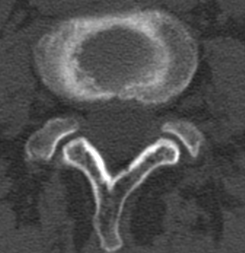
CT close-up of L4, axial slice.
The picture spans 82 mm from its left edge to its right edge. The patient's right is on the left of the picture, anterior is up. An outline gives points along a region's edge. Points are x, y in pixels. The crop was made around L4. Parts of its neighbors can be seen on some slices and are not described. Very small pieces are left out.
Vertebral body of L4: outline 150,4 164,4 181,16 201,50 191,84 169,102 144,105 116,100 122,87 147,68 153,52 142,38 123,30 110,30 90,39 79,56 79,62 94,71 100,83 115,90 110,102 59,98 35,73 30,48 60,17.
Position of the right lamina of L4: outline 79,137 92,140 103,154 112,175 116,175 114,192 93,194 87,177 74,169 80,146.
Left lamina of L4: outline 157,137 163,137 162,155 166,166 158,168 147,182 131,192 114,192 116,174.
The right inferior articular process of L4 is at outline 75,137 80,139 76,167 72,169 58,167 57,157 62,145.
Position of the left inferior articular process of L4: outline 163,137 176,138 182,146 182,157 175,166 169,167 163,163.
Spinous process of L4: outline 106,191 131,192 119,231 125,247 115,252 99,249 99,240 90,221 94,204 92,193.
Parts of L4 on this slice: the vertebral body, both laminae, both inferior articular processes and the spinous process.